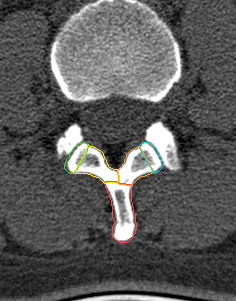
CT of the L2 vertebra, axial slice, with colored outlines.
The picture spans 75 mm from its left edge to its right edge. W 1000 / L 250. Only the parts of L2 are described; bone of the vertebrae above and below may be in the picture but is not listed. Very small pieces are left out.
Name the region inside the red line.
The spinous process of L2.
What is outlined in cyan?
The left inferior articular process of L2.
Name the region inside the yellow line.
The right lamina of L2.
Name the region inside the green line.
The right inferior articular process of L2.
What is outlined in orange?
The left lamina of L2.